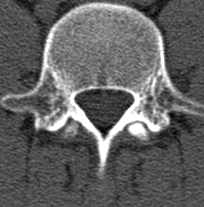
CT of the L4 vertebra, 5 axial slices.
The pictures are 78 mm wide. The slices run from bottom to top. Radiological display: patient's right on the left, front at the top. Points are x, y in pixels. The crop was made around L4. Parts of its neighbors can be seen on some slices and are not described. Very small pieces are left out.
Image 1, axial, parts of L4: right inferior articular process of L4 at (71, 130); left inferior articular process of L4 at (137, 130).
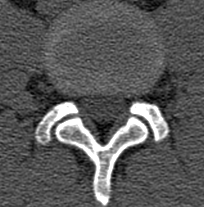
Image 2, axial, parts of L4: right lamina of L4 at (85, 140); left lamina of L4 at (122, 140); right inferior articular process of L4 at (65, 131); left inferior articular process of L4 at (139, 129); spinous process of L4 at (104, 163).
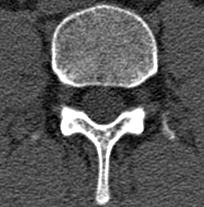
Image 3, axial, parts of L4: vertebral body of L4 at (106, 44); right lamina of L4 at (74, 121); left lamina of L4 at (132, 120); spinous process of L4 at (102, 194).
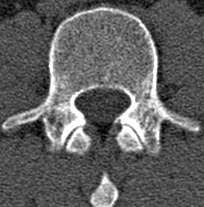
Image 4, axial, parts of L4: vertebral body of L4 at (108, 47); right pedicle of L4 at (60, 96); left pedicle of L4 at (144, 95); right transverse process of L4 at (33, 114); left transverse process of L4 at (192, 124); right superior articular process of L4 at (75, 118); left superior articular process of L4 at (144, 127); right lamina and pars region of L4 at (52, 117); left lamina and pars region of L4 at (155, 115).
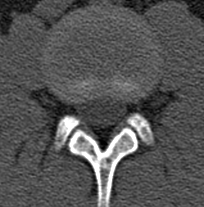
Image 5, axial, parts of L4: right superior articular process of L4 at (67, 123); left superior articular process of L4 at (140, 123).
Summary: On image 4 the right pedicle is about 11 mm wide and the left pedicle about 11 mm. On image 4 the pedicles lie about 21 mm apart. Midline anteroposterior diameter of the bony canal: about 14 mm. The vertebral body measures about 42 mm across at its waist and 30 mm from front to back.